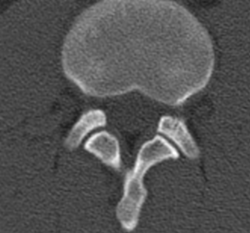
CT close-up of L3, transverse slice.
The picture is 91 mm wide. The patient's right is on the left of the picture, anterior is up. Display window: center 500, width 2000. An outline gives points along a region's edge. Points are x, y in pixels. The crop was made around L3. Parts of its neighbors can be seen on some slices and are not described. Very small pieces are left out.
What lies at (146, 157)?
The left lamina of L3.
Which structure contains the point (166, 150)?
The left inferior articular process of L3.
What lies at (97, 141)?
The right inferior articular process of L3.
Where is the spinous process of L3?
Outline 131,181 143,181 148,197 137,228 127,232 116,218 115,207 121,197 124,183.